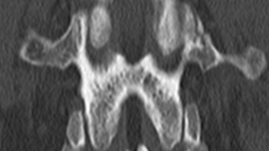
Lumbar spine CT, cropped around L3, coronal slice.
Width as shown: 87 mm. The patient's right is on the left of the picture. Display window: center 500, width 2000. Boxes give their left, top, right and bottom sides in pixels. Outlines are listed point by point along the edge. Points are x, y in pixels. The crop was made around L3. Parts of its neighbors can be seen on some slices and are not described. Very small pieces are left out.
Position of the right transverse process of L3: box left=18, top=30, right=50, bottom=67.
The left transverse process of L3 is at box left=218, top=47, right=267, bottom=80.
The right superior articular process of L3 is at box left=64, top=9, right=89, bottom=51.
Left superior articular process of L3: box left=182, top=4, right=206, bottom=49.
Position of the right lamina and pars region of L3: outline (64, 33) (68, 44) (80, 51) (87, 50) (96, 66) (106, 62) (111, 53) (121, 53) (131, 64) (131, 95) (122, 106) (112, 142) (101, 115) (82, 102) (77, 68) (71, 65) (60, 70) (47, 66) (49, 41).
The left lamina and pars region of L3 is at outline (207, 34) (218, 51) (218, 66) (203, 71) (192, 61) (186, 64) (181, 80) (182, 101) (168, 110) (159, 137) (143, 104) (131, 94) (131, 64) (147, 53) (155, 57) (162, 70) (170, 73) (178, 67) (183, 48) (198, 46).
Right inferior articular process of L3: box left=83, top=107, right=111, bottom=150.
Position of the left inferior articular process of L3: box left=159, top=101, right=186, bottom=150.
- The slice cuts L3 through both transverse processes, both superior articular processes, both laminae with the pars regions and both inferior articular processes.